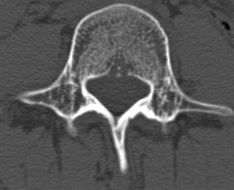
CT of the L4 vertebra, three planes.
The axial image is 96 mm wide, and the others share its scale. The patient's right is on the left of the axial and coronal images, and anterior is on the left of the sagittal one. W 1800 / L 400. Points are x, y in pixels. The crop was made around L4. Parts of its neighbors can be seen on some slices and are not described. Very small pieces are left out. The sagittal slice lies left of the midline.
Image 1, axial, parts of L4: vertebral body of L4 at (120, 38); right pedicle of L4 at (69, 81); left pedicle of L4 at (165, 88); right transverse process of L4 at (43, 97); left transverse process of L4 at (188, 105); right superior articular process of L4 at (71, 129); right lamina and pars region of L4 at (66, 106); left lamina and pars region of L4 at (164, 112); spinous process of L4 at (118, 137).
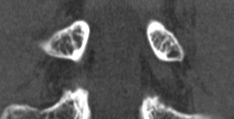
Image 2, coronal, parts of L4: right pedicle of L4 at (71, 42); left pedicle of L4 at (165, 46); right transverse process of L4 at (46, 44).
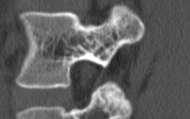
Image 3, sagittal, parts of L4: vertebral body of L4 at (51, 36); left pedicle of L4 at (88, 40); left superior articular process of L4 at (123, 22); left lamina and pars region of L4 at (110, 44).
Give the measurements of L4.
Widths on image 1: right pedicle about 12 mm, left pedicle about 11 mm. The interpedicular distance on image 1 is about 25 mm.